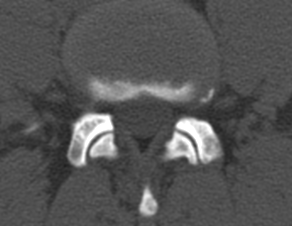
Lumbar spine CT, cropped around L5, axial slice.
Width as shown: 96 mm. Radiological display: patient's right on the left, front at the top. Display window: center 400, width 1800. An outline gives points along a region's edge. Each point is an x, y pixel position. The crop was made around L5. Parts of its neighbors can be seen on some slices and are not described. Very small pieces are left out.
- Of L5, the slice shows the vertebral body, the right transverse process and both superior articular processes.
The vertebral body of L5 appears in 2 pieces: outline 92,75 107,78 126,77 146,82 193,80 197,86 197,97 185,107 148,95 135,97 123,104 115,104 105,99 93,100 83,93 87,80; outline 208,88 216,89 213,98 206,104 199,104 207,93.
Right transverse process of L5: outline 37,122 42,122 44,126 33,133 29,133 18,137 16,136 23,127.
The right superior articular process of L5 is at outline 90,111 108,111 114,116 115,130 94,139 89,146 87,167 74,168 66,159 70,124.
Left superior articular process of L5: outline 182,115 200,115 211,121 221,139 221,158 208,164 201,162 193,140 175,129.